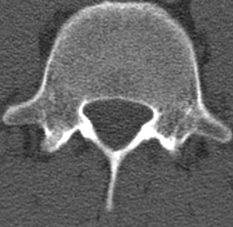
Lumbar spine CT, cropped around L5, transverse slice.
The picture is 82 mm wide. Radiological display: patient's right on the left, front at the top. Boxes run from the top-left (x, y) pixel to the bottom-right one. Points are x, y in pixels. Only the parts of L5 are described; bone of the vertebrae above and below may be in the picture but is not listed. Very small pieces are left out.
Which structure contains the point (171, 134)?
The left lamina and pars region of L5.
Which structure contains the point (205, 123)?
The left transverse process of L5.
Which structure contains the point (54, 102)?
The right pedicle of L5.
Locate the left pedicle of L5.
Box (150, 97) to (206, 122).